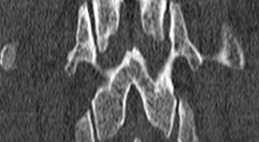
CT close-up of L3, coronal slice.
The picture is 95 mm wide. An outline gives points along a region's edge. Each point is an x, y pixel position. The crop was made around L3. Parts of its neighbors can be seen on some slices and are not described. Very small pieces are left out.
- The slice cuts L3 through both transverse processes, both superior articular processes, both laminae with the pars regions and both inferior articular processes.
Position of the right transverse process of L3: outline 14,40 20,42 17,67 6,71 0,66 0,50 3,45.
Left transverse process of L3: outline 224,25 231,28 242,44 246,58 244,69 229,69 210,58 220,44.
The right superior articular process of L3 is at outline 86,1 98,48 94,55 82,54 75,40 79,6.
Left superior articular process of L3: outline 171,0 181,3 187,28 181,41 175,45 169,45 168,41 169,2.
Right lamina and pars region of L3: outline 76,40 77,47 83,54 93,55 97,53 99,63 103,69 116,65 124,51 134,48 134,87 128,98 125,124 115,133 107,110 101,104 91,104 90,100 96,86 103,80 102,77 90,65 85,63 80,64 74,76 70,76 62,68.
The left lamina and pars region of L3 is at outline 187,28 192,42 203,55 203,67 200,71 191,71 183,58 179,58 175,62 173,81 176,97 167,99 161,105 157,125 152,127 144,115 140,97 134,88 133,47 139,47 148,60 151,72 154,75 167,56 169,45 178,43.
The right inferior articular process of L3 is at outline 91,104 102,104 109,112 115,132 111,139 98,141.
Left inferior articular process of L3: outline 171,97 177,97 178,104 175,127 167,139 156,126 161,104.